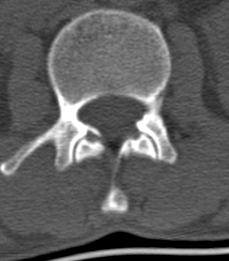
Lumbar spine CT, cropped around L2, axial slice.
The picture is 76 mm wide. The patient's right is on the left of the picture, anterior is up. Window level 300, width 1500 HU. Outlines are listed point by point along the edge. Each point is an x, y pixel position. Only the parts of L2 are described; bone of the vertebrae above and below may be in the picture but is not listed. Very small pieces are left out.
Of L2, the slice shows the vertebral body, both pedicles, the right transverse process, both superior articular processes and the right lamina and pars region.
The vertebral body of L2 is at outline (94, 7) (131, 10) (161, 26) (173, 57) (161, 99) (108, 97) (84, 108) (56, 102) (45, 69) (48, 48) (73, 16).
Position of the right pedicle of L2: outline (58, 102) (81, 106) (78, 117) (59, 118).
The left pedicle of L2 is at outline (161, 97) (163, 106) (160, 112) (158, 114) (147, 112) (142, 102).
The right transverse process of L2 is at outline (50, 129) (48, 142) (27, 158) (14, 175) (6, 177) (1, 174) (1, 162) (10, 158) (22, 145) (35, 136).
Right superior articular process of L2: outline (80, 119) (96, 128) (97, 133) (90, 132) (76, 146) (74, 163) (68, 169) (57, 170) (54, 167) (56, 149) (48, 141) (50, 134).
Position of the left superior articular process of L2: outline (144, 113) (156, 114) (162, 118) (169, 138) (178, 152) (178, 160) (175, 164) (169, 165) (158, 161) (152, 140) (137, 130) (136, 121).
Right lamina and pars region of L2: outline (78, 117) (79, 120) (76, 120) (64, 126) (56, 133) (50, 134) (50, 129) (59, 118) (62, 119).